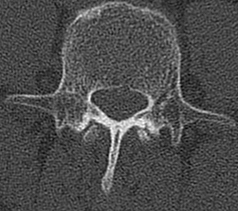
Lumbar spine CT, cropped around L3, 7 transverse slices.
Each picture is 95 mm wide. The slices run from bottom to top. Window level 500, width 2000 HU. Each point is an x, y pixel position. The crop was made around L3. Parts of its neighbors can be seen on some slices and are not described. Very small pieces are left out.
Image 1, axial, parts of L3: right inferior articular process of L3 at (92, 131); left inferior articular process of L3 at (143, 136).
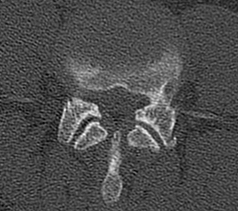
Image 2, axial, parts of L3: right lamina of L3 at (102, 135); left lamina of L3 at (130, 137); right inferior articular process of L3 at (91, 128); left inferior articular process of L3 at (144, 137); spinous process of L3 at (112, 182).
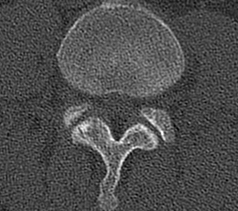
Image 3, axial, parts of L3: vertebral body of L3 at (119, 47); right lamina of L3 at (94, 132); left lamina of L3 at (135, 137); left inferior articular process of L3 at (152, 133); spinous process of L3 at (107, 199).
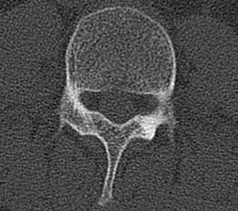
Image 4, axial, parts of L3: vertebral body of L3 at (124, 49); right pedicle of L3 at (71, 97); left pedicle of L3 at (165, 101); right lamina and pars region of L3 at (86, 122); left lamina and pars region of L3 at (141, 126); spinous process of L3 at (113, 154).
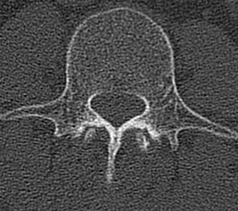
Image 5, axial, parts of L3: vertebral body of L3 at (122, 51); right pedicle of L3 at (72, 96); left pedicle of L3 at (169, 99); right transverse process of L3 at (46, 110); left transverse process of L3 at (190, 120); right superior articular process of L3 at (88, 118); left superior articular process of L3 at (153, 130); right lamina and pars region of L3 at (64, 115); left lamina and pars region of L3 at (170, 122); spinous process of L3 at (113, 147).
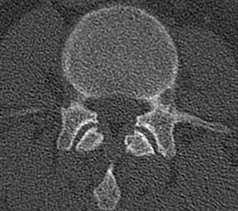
Image 6, axial, parts of L3: vertebral body of L3 at (122, 50); right pedicle of L3 at (79, 100); left pedicle of L3 at (161, 104); right transverse process of L3 at (27, 111); left transverse process of L3 at (180, 117); right superior articular process of L3 at (74, 120); left superior articular process of L3 at (156, 123); right lamina and pars region of L3 at (63, 110); left lamina and pars region of L3 at (172, 122).
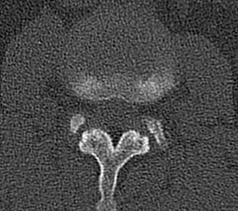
Image 7, axial, parts of L3: right superior articular process of L3 at (77, 120); left superior articular process of L3 at (154, 126).
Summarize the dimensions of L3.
Summary: On image 5 the right pedicle is about 13 mm wide and the left pedicle about 15 mm. On image 5 the pedicles lie about 24 mm apart. Midline anteroposterior diameter of the bony canal: about 10 mm. The body is about 44 mm wide and 36 mm deep at mid-height.